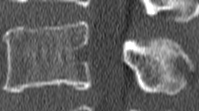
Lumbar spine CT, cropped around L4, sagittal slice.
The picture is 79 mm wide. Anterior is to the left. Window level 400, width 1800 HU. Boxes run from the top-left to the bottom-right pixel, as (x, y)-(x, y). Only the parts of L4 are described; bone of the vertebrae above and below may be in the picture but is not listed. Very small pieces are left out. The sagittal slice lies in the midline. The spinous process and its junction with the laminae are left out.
Of L4, the slice shows the vertebral body. Body height: about 27 mm anterior, 24 mm central, 28 mm posterior.
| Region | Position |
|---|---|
| vertebral body of L4 | box (2, 19)-(93, 95) |